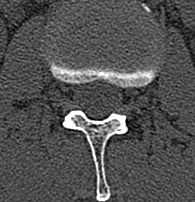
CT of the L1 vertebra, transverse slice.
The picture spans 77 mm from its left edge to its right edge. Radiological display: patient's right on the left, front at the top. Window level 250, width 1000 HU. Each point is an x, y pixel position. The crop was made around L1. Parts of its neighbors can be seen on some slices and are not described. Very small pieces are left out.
Parts of L1 on this slice: the vertebral body, both laminae and the spinous process.
Vertebral body of L1: (140, 76).
Right lamina of L1: (77, 120).
Position of the left lamina of L1: (115, 124).
Position of the spinous process of L1: (103, 192).